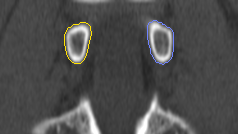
CT of the L2 vertebra, coronal slice, with colored outlines.
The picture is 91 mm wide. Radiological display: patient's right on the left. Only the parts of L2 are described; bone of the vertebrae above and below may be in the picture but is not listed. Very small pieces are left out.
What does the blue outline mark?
The left pedicle of L2.
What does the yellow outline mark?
The right pedicle of L2.